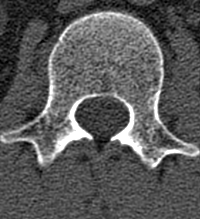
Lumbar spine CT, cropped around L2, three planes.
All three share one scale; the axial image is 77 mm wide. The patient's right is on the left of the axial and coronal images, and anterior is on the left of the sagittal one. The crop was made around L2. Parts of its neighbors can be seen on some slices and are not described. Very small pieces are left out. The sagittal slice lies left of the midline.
Image 1, axial, parts of L2: the vertebral body, both pedicles, both transverse processes, both superior articular processes and both laminae with the pars regions.
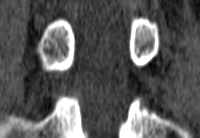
Image 2, coronal, parts of L2: both pedicles.
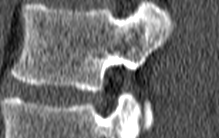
Image 3, sagittal, parts of L2: the vertebral body, the left pedicle, the left superior articular process, the left lamina and pars region and the left inferior articular process.
- Width of the right pedicle on image 1: about 12 mm.
- The bony canal measures about 14 mm from front to back in the midline.